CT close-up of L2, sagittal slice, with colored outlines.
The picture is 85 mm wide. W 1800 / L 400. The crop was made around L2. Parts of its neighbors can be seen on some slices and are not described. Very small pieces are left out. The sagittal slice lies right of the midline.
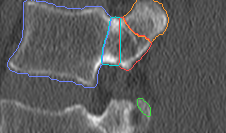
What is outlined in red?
The right lamina and pars region of L2.
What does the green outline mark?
The right inferior articular process of L2.
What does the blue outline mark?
The vertebral body of L2.
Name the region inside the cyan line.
The right pedicle of L2.
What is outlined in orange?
The right superior articular process of L2.